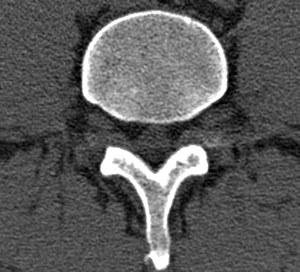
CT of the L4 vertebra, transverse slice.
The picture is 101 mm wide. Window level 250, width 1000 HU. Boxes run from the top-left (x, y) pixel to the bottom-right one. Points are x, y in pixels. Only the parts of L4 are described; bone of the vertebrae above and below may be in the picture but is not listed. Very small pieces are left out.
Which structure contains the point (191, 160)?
The left lamina of L4.
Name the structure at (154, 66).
The vertebral body of L4.
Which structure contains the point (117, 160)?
The right lamina of L4.
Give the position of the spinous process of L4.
Box (141, 193) to (174, 271).
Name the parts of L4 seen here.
The vertebral body, both laminae and the spinous process.